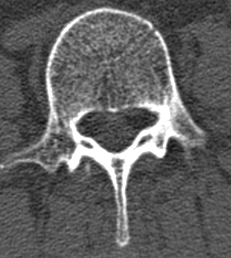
CT close-up of L4, transverse slice.
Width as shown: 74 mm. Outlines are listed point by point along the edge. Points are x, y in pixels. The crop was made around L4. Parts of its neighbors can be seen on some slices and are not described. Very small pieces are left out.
Findings: Parts of L4 on this slice: the vertebral body, both pedicles, both transverse processes, both laminae with the pars regions and the spinous process. Widths on this slice: right pedicle about 9 mm, left pedicle about 9 mm. The interpedicular distance on this slice is about 24 mm.
Vertebral body of L4: outline 98,7 134,12 161,31 177,90 144,109 115,114 84,116 48,104 45,67 55,38 73,18.
Position of the right pedicle of L4: outline 48,104 77,114 84,114 77,125 84,136 77,139 40,140 48,119.
The left pedicle of L4 is at outline 178,89 181,99 196,124 193,128 146,130 155,122 156,115 144,109 145,106.
Right transverse process of L4: outline 38,139 42,140 42,157 38,164 28,163 7,170 0,169 0,163 5,157 20,151.
The left transverse process of L4 is at outline 195,124 208,133 210,141 199,145 193,134 192,128.
Right lamina and pars region of L4: outline 84,135 94,138 106,149 117,152 121,184 112,184 108,174 88,158 73,173 68,172 64,163 52,174 38,165 42,156 42,140 76,139.
The left lamina and pars region of L4 is at outline 173,128 193,129 199,145 191,150 191,156 187,158 185,150 175,140 171,140 164,158 158,159 150,154 142,156 133,166 127,184 121,184 117,152 128,146 143,129 151,131.
Spinous process of L4: outline 113,184 127,184 130,240 129,245 122,248 116,243.